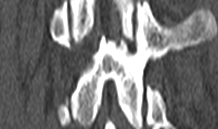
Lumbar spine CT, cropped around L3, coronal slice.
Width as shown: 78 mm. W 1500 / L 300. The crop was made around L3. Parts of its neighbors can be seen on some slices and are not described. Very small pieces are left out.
The slice cuts L3 through the left transverse process, both superior articular processes, both laminae with the pars regions and both inferior articular processes.